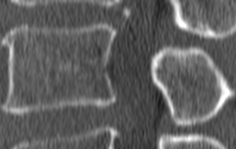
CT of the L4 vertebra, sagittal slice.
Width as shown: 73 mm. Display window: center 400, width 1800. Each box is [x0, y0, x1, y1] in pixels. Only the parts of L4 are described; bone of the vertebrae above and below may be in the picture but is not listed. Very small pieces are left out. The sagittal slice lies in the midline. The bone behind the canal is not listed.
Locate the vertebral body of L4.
Box [0, 21, 118, 115].
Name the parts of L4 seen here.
The vertebral body.
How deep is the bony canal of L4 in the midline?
The bony canal measures about 12 mm from front to back in the midline.